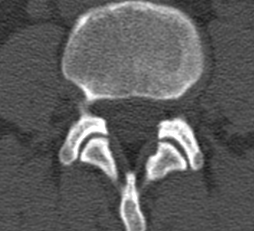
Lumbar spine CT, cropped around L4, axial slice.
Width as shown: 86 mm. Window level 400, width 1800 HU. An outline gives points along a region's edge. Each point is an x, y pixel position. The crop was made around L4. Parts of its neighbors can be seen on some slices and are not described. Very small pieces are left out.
Vertebral body of L4: outline 121,0 179,7 200,29 205,71 179,99 99,100 63,78 62,52 76,16.
Position of the right pedicle of L4: outline 83,92 90,93 100,100 95,102 87,111 80,112 79,106 83,100.
Right superior articular process of L4: outline 86,113 105,118 108,135 94,134 89,137 79,151 78,161 70,167 63,167 57,158 60,147 70,127.
The left superior articular process of L4 is at outline 173,118 184,119 193,128 204,157 204,166 201,170 190,170 184,151 173,140 157,138 157,125 160,121.
- The slice cuts L4 through the vertebral body, the right pedicle and both superior articular processes.